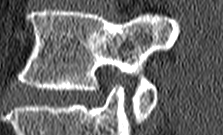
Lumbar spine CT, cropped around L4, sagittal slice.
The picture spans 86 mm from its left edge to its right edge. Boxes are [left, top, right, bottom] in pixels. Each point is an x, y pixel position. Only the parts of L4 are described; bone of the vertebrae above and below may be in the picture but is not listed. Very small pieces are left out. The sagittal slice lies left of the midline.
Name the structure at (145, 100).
The left inferior articular process of L4.
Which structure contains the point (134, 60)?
The left lamina and pars region of L4.
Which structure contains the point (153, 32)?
The left superior articular process of L4.
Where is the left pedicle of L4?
Box [100, 23, 125, 69].